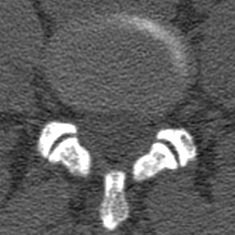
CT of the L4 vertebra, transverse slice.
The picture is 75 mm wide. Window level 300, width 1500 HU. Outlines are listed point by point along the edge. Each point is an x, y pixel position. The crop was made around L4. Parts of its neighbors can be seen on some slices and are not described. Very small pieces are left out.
Findings: Parts of L4 on this slice: the vertebral body, both laminae, both inferior articular processes and the spinous process.
The vertebral body of L4 is at outline 114,15 132,15 158,23 174,34 186,54 186,79 183,82 176,79 175,63 169,51 160,43 138,32 108,26 107,19.
The right lamina of L4 appears in 2 pieces: outline 79,145 90,153 90,175 72,175 66,167; outline 110,169 115,169 115,185 104,187 104,175.
Left lamina of L4, in 2 parts: outline 115,169 121,169 124,173 124,187 113,187; outline 149,153 163,170 155,178 145,183 136,183 132,178 132,163 136,158.
The right inferior articular process of L4 is at outline 64,138 65,140 78,138 76,141 79,145 68,166 63,167 57,163 50,165 50,152.
Left inferior articular process of L4: outline 154,142 167,144 175,154 179,165 176,170 162,169 150,156 149,148.
The spinous process of L4 is at outline 105,187 123,187 130,208 130,218 111,230 96,216 106,196.